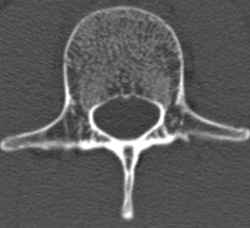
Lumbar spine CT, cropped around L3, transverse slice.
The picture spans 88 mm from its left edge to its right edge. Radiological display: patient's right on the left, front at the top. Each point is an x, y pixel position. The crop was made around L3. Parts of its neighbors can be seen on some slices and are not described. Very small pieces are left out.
Findings: Of L3, the slice shows the vertebral body, both pedicles, both transverse processes, both laminae with the pars regions and the spinous process. On this slice the pedicles lie about 22 mm apart.
The vertebral body of L3 is at (124, 52).
Right pedicle of L3: (70, 111).
Position of the left pedicle of L3: (178, 107).
Right transverse process of L3: (43, 136).
Position of the left transverse process of L3: (221, 131).
Right lamina and pars region of L3: (86, 136).
Position of the left lamina and pars region of L3: (166, 131).
Spinous process of L3: (128, 164).